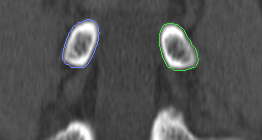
Lumbar spine CT, cropped around L3, coronal slice, with outlines drawn in.
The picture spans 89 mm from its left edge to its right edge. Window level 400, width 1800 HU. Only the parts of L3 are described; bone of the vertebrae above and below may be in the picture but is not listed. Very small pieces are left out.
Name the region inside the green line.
The left pedicle of L3.
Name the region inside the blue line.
The right pedicle of L3.